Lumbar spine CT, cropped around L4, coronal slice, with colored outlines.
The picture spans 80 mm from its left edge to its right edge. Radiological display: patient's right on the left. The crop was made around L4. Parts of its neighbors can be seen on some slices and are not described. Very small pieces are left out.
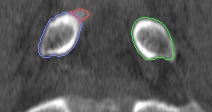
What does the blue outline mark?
The right pedicle of L4.
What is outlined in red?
The vertebral body of L4.
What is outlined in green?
The left pedicle of L4.